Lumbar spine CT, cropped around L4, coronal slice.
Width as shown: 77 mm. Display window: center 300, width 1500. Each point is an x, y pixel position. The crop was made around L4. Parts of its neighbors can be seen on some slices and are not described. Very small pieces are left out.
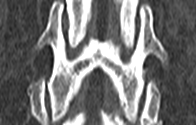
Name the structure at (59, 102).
The right inferior articular process of L4.
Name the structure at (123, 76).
The left lamina and pars region of L4.
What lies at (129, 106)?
The left inferior articular process of L4.
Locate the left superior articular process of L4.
(146, 40).
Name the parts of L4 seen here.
Both superior articular processes, both laminae with the pars regions and both inferior articular processes.